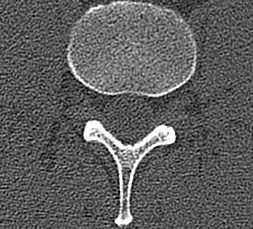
Lumbar spine CT, cropped around L4, axial slice.
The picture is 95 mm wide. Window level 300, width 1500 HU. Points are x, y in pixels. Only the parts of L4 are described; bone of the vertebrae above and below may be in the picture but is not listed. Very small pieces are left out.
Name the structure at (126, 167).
The spinous process of L4.
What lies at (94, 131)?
The right lamina of L4.
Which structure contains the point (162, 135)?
The left lamina of L4.
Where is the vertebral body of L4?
(125, 47).